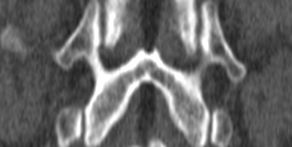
Lumbar spine CT, cropped around L4, coronal slice.
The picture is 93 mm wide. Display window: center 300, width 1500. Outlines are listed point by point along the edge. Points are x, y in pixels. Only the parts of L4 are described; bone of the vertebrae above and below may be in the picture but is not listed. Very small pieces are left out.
- Parts of L4 on this slice: the right transverse process, both superior articular processes, both laminae with the pars regions and both inferior articular processes.
Position of the right transverse process of L4: outline (6, 27) (16, 27) (26, 34) (31, 49) (29, 53) (21, 55) (4, 48) (1, 44) (1, 34).
Position of the right superior articular process of L4: outline (89, 0) (99, 0) (101, 3) (100, 50) (87, 46) (75, 29).
Position of the left superior articular process of L4: outline (209, 0) (218, 12) (224, 41) (218, 54) (206, 56) (201, 52) (199, 39) (201, 6).
Position of the right lamina and pars region of L4: outline (76, 29) (88, 46) (100, 49) (102, 63) (110, 70) (124, 63) (136, 49) (149, 52) (149, 83) (134, 94) (127, 111) (113, 125) (104, 111) (87, 104) (94, 86) (87, 64) (81, 61) (70, 71) (62, 71) (52, 59) (52, 52).
The left lamina and pars region of L4 appears in 2 pieces: outline (155, 48) (172, 67) (183, 71) (201, 70) (206, 105) (192, 113) (180, 131) (161, 93) (149, 83) (149, 52); outline (224, 39) (233, 53) (246, 66) (246, 77) (240, 83) (232, 83) (219, 65) (202, 63) (204, 55) (218, 53).
Position of the right inferior articular process of L4: outline (85, 103) (97, 104) (114, 122) (100, 146) (86, 146) (83, 143).
The left inferior articular process of L4 is at outline (207, 104) (210, 109) (209, 141) (206, 146) (191, 146) (181, 128) (193, 111).